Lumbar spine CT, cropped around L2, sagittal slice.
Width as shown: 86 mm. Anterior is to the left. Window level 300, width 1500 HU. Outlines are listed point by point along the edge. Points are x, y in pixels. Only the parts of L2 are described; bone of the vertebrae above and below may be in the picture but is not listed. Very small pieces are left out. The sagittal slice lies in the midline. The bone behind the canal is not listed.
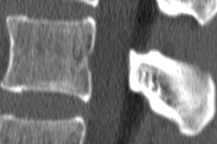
- Of L2, the slice shows the vertebral body.
- The bony canal measures about 15 mm from front to back in the midline.
Position of the vertebral body of L2: outline (8, 14) (27, 14) (36, 19) (81, 19) (91, 15) (96, 19) (97, 36) (90, 56) (93, 96) (88, 103) (68, 93) (8, 93) (0, 87) (9, 54) (5, 25).